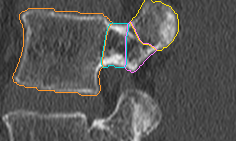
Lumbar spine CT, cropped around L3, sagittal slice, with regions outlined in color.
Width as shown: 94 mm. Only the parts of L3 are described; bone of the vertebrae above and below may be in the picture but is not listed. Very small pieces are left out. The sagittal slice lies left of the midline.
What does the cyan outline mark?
The left pedicle of L3.
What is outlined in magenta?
The left lamina and pars region of L3.
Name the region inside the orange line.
The vertebral body of L3.
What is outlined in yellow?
The left superior articular process of L3.